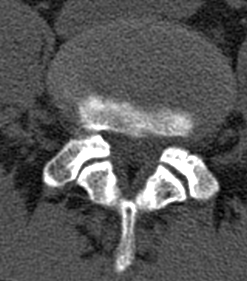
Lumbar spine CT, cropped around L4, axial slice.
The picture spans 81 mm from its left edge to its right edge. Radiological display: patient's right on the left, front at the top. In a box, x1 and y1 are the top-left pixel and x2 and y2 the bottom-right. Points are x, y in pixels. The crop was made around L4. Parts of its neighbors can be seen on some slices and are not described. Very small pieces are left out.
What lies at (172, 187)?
The left inferior articular process of L4.
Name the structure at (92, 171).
The right inferior articular process of L4.
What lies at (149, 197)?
The left lamina of L4.
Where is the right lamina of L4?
Box x1=82 y1=171 x2=130 y2=209.